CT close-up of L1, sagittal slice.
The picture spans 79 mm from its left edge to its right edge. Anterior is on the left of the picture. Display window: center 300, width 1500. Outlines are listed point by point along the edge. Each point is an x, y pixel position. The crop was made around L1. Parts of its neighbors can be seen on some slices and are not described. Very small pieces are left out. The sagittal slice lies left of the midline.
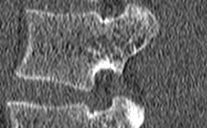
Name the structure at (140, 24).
The left superior articular process of L1.
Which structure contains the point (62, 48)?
The vertebral body of L1.
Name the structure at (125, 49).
The left lamina and pars region of L1.
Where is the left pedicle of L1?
Outline 107,18 115,18 116,22 114,69 99,71 98,52 103,40.
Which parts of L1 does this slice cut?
The vertebral body, the left pedicle, the left superior articular process and the left lamina and pars region.